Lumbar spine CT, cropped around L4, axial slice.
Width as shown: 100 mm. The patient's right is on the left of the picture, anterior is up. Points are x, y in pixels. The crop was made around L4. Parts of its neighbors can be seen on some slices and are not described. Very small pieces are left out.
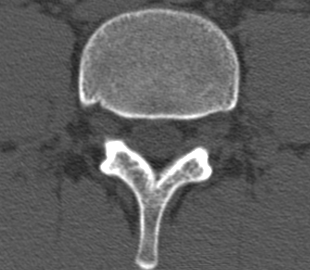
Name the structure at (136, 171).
The right lamina of L4.
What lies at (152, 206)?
The spinous process of L4.
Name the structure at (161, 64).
The vertebral body of L4.
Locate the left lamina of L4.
(193, 167).
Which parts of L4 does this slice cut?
The vertebral body, both laminae and the spinous process.